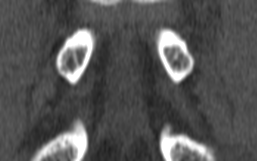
CT of the L4 vertebra, coronal slice.
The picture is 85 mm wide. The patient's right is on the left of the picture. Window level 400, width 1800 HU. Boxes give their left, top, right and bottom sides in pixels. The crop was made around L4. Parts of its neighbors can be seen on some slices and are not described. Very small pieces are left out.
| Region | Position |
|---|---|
| right pedicle of L4 | box left=55, top=28, right=97, bottom=86 |
| left pedicle of L4 | box left=154, top=28, right=196, bottom=84 |
Parts of L4 on this slice: both pedicles. On this slice the right pedicle is about 11 mm wide and the left pedicle about 11 mm.